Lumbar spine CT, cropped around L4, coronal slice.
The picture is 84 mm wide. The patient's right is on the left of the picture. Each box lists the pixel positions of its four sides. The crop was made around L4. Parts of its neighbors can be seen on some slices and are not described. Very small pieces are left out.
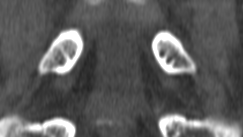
Parts of L4 on this slice: both pedicles. Widths on this slice: right pedicle about 12 mm, left pedicle about 12 mm. The interpedicular distance on this slice is about 25 mm.
Position of the right pedicle of L4: box left=38, top=28, right=84, bottom=75.
Left pedicle of L4: box left=151, top=31, right=196, bottom=75.